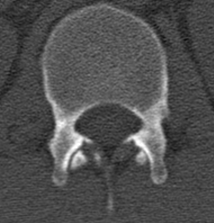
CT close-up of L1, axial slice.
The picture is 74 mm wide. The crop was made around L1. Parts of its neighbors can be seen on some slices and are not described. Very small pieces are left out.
- Parts of L1 on this slice: the vertebral body, both pedicles, both superior articular processes and both laminae with the pars regions.
- On this slice the left pedicle is about 7 mm wide.